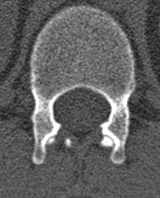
Lumbar spine CT, cropped around L1, axial slice.
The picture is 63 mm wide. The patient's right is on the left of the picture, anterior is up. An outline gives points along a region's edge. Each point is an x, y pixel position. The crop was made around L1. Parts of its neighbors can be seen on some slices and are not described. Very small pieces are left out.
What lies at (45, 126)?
The right superior articular process of L1.
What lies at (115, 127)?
The left superior articular process of L1.
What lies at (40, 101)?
The right pedicle of L1.
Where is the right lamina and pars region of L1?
Outline 35,106 38,107 52,107 52,110 49,109 48,110 41,111 39,113 35,114 32,117 31,121 31,116 35,108.
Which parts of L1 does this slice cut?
The vertebral body, both pedicles, both superior articular processes and both laminae with the pars regions.